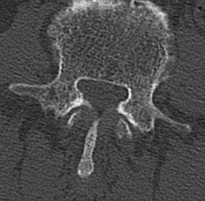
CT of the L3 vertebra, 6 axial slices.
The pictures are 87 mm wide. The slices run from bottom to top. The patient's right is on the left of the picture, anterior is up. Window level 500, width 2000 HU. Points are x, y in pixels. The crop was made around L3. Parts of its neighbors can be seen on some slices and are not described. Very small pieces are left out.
Image 1, axial, parts of L3: right inferior articular process of L3 at (73, 120); left inferior articular process of L3 at (122, 128).
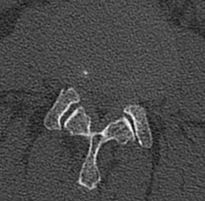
Image 2, axial, parts of L3: right lamina of L3 at (83, 128); left lamina of L3 at (112, 131); right inferior articular process of L3 at (75, 115); left inferior articular process of L3 at (125, 124); spinous process of L3 at (89, 176).
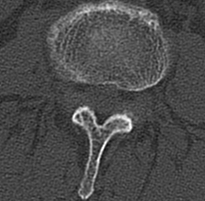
Image 3, axial, parts of L3: vertebral body of L3 at (123, 45); right lamina of L3 at (84, 117); left lamina of L3 at (119, 123); spinous process of L3 at (86, 189).
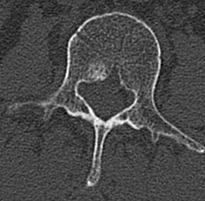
Image 4, axial, parts of L3: vertebral body of L3 at (117, 47); right pedicle of L3 at (67, 88); left pedicle of L3 at (145, 100); right transverse process of L3 at (39, 103); left transverse process of L3 at (168, 129); right lamina and pars region of L3 at (75, 107); left lamina and pars region of L3 at (137, 118); spinous process of L3 at (93, 176).
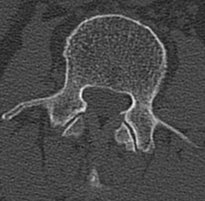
Image 5, axial, parts of L3: vertebral body of L3 at (113, 51); right pedicle of L3 at (68, 89); left pedicle of L3 at (140, 104); right transverse process of L3 at (44, 102); left transverse process of L3 at (163, 124); right superior articular process of L3 at (67, 114); left superior articular process of L3 at (134, 118); right lamina and pars region of L3 at (59, 103); left lamina and pars region of L3 at (153, 121).
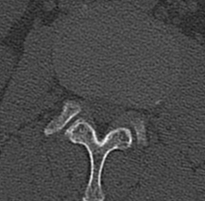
Image 6, axial, parts of L3: right superior articular process of L3 at (70, 109); left superior articular process of L3 at (138, 124).
- Widths on image 5: right pedicle about 10 mm, left pedicle about 9 mm.
- The interpedicular distance on image 5 is about 21 mm.
- The bony canal measures about 15 mm from front to back in the midline.
- The vertebral body measures about 42 mm across at its waist and 32 mm from front to back.